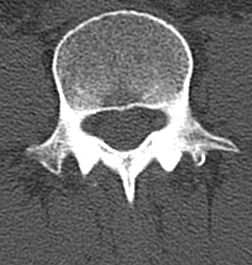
CT close-up of L4, transverse slice.
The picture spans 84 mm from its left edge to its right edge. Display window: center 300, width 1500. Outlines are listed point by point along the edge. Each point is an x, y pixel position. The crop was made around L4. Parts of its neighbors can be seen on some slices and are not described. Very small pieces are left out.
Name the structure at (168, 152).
The left lamina and pars region of L4.
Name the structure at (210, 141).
The left transverse process of L4.
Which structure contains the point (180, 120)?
The left pedicle of L4.
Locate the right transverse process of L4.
Outline (50, 138) (55, 143) (50, 155) (43, 162) (26, 154) (30, 146) (40, 144).
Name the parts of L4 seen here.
The vertebral body, both pedicles, both transverse processes, both laminae with the pars regions and the spinous process.